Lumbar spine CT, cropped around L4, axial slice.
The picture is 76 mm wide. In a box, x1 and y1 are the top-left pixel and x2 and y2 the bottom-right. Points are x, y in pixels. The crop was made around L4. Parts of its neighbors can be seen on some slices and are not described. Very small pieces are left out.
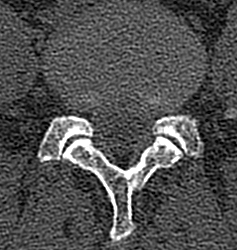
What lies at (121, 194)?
The spinous process of L4.
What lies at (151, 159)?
The left lamina of L4.
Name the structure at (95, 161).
The right lamina of L4.
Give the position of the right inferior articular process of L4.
Box x1=63 y1=135 x2=93 y2=164.